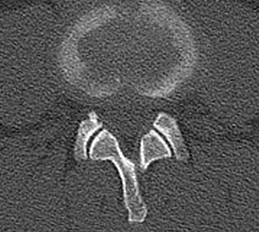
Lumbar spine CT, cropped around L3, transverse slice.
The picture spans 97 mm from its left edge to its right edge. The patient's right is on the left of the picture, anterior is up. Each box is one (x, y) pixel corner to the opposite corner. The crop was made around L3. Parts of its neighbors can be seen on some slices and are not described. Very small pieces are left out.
Of L3, the slice shows both laminae, both inferior articular processes and the spinous process.
{"right lamina of L3": "box (102, 133) to (133, 174)", "left lamina of L3": "box (131, 134) to (161, 173)", "right inferior articular process of L3": "box (88, 128) to (111, 162)", "left inferior articular process of L3": "box (146, 128) to (172, 159)", "spinous process of L3": "box (119, 172) to (148, 223)"}